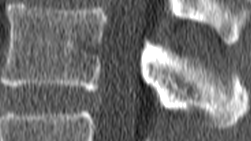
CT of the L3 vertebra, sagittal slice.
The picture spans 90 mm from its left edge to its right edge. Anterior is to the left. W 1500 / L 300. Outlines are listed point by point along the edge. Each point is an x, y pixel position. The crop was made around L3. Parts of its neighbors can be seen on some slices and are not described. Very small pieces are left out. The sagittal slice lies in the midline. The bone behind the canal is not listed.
Of L3, the slice shows the vertebral body.
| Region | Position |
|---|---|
| vertebral body of L3 | outline 8,2 45,10 102,5 109,21 99,49 101,89 3,86 |